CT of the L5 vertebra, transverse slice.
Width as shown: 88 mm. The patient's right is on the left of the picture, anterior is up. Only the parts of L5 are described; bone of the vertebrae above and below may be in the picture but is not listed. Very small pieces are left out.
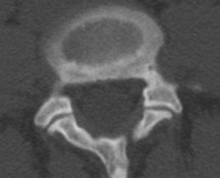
Parts of L5 on this slice: the vertebral body, both pedicles, the left transverse process, both superior articular processes and the left lamina and pars region.